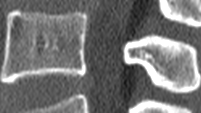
CT of the L4 vertebra, sagittal slice.
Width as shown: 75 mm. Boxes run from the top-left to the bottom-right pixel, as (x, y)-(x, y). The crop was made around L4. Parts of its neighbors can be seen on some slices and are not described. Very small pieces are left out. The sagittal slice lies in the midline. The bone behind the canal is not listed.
Parts of L4 on this slice: the vertebral body. Body height: about 29 mm anterior, 24 mm central, 25 mm posterior.
Position of the vertebral body of L4: box (0, 7)-(92, 85).